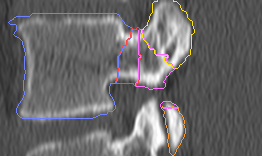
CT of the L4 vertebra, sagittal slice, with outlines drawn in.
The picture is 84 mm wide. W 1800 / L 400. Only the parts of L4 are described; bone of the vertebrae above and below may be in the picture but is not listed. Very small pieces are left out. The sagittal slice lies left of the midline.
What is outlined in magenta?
The left lamina and pars region of L4.
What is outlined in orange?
The left inferior articular process of L4.
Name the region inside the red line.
The left pedicle of L4.
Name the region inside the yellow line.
The left superior articular process of L4.
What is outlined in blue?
The vertebral body of L4.